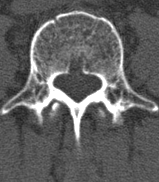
CT of the L4 vertebra, three planes.
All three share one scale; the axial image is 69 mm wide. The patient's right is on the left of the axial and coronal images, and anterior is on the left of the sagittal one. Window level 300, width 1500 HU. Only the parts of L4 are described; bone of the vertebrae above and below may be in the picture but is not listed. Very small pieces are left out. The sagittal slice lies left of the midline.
Image 1, axial, parts of L4: the vertebral body, both pedicles, both transverse processes, both superior articular processes, both laminae with the pars regions and the spinous process.
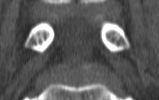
Image 2, coronal, parts of L4: both pedicles.
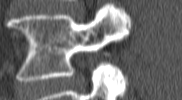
Image 3, sagittal, parts of L4: the vertebral body, the left pedicle, the left superior articular process and the left lamina and pars region.
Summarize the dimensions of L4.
Widths on image 1: right pedicle about 11 mm, left pedicle about 11 mm. The interpedicular distance on image 1 is about 21 mm.